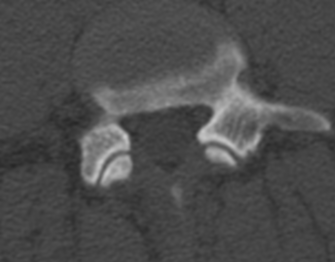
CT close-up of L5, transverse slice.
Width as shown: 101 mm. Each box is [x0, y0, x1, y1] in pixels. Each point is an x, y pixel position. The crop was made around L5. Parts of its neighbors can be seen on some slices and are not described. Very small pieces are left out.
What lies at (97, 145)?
The right superior articular process of L5.
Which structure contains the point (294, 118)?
The left transverse process of L5.
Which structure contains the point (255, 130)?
The left lamina and pars region of L5.
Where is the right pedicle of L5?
Box [100, 113, 125, 126].